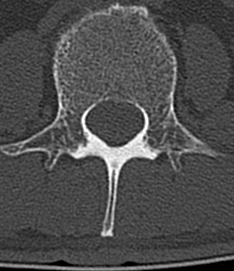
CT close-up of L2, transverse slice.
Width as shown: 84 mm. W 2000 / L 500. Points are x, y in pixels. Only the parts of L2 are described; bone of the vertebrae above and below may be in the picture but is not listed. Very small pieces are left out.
The slice cuts L2 through the vertebral body, both pedicles, both transverse processes, both laminae with the pars regions and the spinous process. Width of the left pedicle on this slice: about 12 mm.
{"vertebral body of L2": "(118, 54)", "right pedicle of L2": "(66, 116)", "left pedicle of L2": "(166, 116)", "right transverse process of L2": "(35, 143)", "left transverse process of L2": "(197, 146)", "right lamina and pars region of L2": "(80, 142)", "left lamina and pars region of L2": "(149, 143)", "spinous process of L2": "(108, 223)"}